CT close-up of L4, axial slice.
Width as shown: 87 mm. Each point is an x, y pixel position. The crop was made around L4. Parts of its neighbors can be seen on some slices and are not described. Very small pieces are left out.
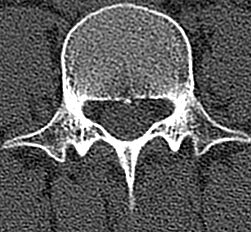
{"vertebral body of L4": "(124, 51)", "right pedicle of L4": "(70, 112)", "left pedicle of L4": "(187, 107)", "right transverse process of L4": "(40, 139)", "left transverse process of L4": "(217, 133)", "right lamina and pars region of L4": "(81, 137)", "left lamina and pars region of L4": "(173, 132)", "spinous process of L4": "(129, 169)"}
The slice cuts L4 through the vertebral body, both pedicles, both transverse processes, both laminae with the pars regions and the spinous process. Widths on this slice: right pedicle about 8 mm, left pedicle about 9 mm.